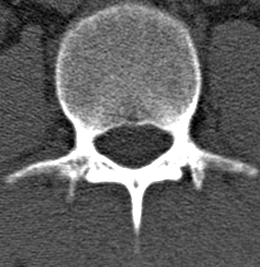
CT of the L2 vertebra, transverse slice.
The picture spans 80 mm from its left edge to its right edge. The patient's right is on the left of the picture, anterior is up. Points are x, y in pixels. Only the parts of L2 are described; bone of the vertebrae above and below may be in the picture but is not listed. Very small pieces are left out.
Of L2, the slice shows the vertebral body, both pedicles, both transverse processes, both laminae with the pars regions and the spinous process.
The vertebral body of L2 is at (126, 64).
Right pedicle of L2: (83, 142).
Left pedicle of L2: (181, 137).
Right transverse process of L2: (49, 164).
Left transverse process of L2: (235, 166).
Right lamina and pars region of L2: (95, 168).
Left lamina and pars region of L2: (169, 166).
The spinous process of L2 is at (136, 195).